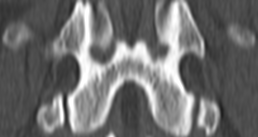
CT of the L4 vertebra, coronal slice.
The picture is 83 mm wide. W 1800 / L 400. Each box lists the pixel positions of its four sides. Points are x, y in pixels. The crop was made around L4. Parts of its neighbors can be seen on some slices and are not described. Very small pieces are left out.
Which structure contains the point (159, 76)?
The left lamina and pars region of L4.
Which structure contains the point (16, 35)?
The right transverse process of L4.
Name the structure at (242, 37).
The left transverse process of L4.
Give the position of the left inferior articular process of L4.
Box left=158, top=91, right=196, bottom=136.